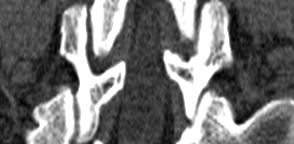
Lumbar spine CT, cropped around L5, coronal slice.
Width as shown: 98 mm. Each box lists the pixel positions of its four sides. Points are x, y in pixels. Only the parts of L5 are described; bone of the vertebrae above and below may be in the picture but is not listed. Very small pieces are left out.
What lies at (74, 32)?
The right superior articular process of L5.
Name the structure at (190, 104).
The left inferior articular process of L5.
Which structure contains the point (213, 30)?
The left superior articular process of L5.
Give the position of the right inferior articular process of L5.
Box left=75, top=91, right=103, bottom=143.